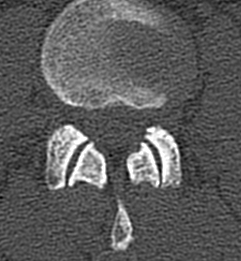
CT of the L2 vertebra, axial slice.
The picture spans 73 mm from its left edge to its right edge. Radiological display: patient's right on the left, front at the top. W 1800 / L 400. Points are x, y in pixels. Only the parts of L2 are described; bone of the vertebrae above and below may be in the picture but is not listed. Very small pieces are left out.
Parts of L2 on this slice: both laminae, both inferior articular processes and the spinous process.
{"right lamina of L2": "(98, 178)", "left lamina of L2": "(133, 164)", "right inferior articular process of L2": "(82, 168)", "left inferior articular process of L2": "(145, 153)", "spinous process of L2": "(121, 235)"}